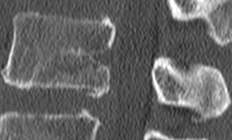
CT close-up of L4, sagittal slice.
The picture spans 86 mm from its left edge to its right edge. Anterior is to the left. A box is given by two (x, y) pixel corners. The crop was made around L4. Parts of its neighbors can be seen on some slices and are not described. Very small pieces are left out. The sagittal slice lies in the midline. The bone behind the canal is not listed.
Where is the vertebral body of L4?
Box (1, 12)-(117, 99).
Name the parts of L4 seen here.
The vertebral body.
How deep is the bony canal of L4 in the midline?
Midline anteroposterior diameter of the bony canal: about 16 mm.